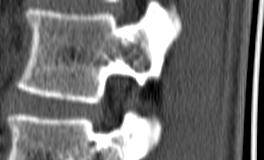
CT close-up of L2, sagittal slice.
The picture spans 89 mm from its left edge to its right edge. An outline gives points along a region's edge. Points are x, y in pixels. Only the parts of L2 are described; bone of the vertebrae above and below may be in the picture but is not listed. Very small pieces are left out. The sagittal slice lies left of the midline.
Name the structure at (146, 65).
The left lamina and pars region of L2.
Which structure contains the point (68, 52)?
The vertebral body of L2.
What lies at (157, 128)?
The left inferior articular process of L2.
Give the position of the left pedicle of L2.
Outline 117,25 133,25 132,77 109,76 109,46.
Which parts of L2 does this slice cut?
The vertebral body, the left pedicle, the left superior articular process, the left lamina and pars region and the left inferior articular process.